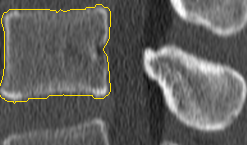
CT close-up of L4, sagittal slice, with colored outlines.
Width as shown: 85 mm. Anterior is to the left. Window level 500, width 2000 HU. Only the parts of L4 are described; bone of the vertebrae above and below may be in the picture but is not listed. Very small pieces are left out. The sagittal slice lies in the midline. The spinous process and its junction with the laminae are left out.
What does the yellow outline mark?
The vertebral body of L4.